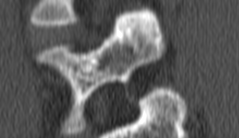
CT close-up of L5, sagittal slice.
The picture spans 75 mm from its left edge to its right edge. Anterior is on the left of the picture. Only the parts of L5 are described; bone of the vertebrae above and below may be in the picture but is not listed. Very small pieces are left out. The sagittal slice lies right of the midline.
Of L5, the slice shows the vertebral body, the right pedicle, the right superior articular process and the right lamina and pars region.